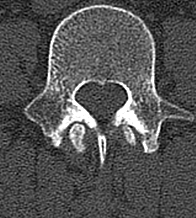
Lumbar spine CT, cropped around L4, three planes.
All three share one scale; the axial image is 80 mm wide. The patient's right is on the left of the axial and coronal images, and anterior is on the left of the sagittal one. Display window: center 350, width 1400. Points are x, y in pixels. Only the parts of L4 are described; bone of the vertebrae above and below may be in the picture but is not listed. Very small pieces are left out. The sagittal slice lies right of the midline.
Image 1, axial, parts of L4: vertebral body of L4 at (104, 44); right pedicle of L4 at (54, 92); left pedicle of L4 at (141, 92); right transverse process of L4 at (33, 108); left transverse process of L4 at (168, 110); right superior articular process of L4 at (54, 128); left superior articular process of L4 at (148, 127); right lamina and pars region of L4 at (51, 109); left lamina and pars region of L4 at (153, 109).
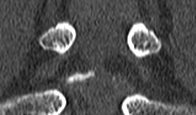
Image 2, coronal, parts of L4: right pedicle of L4 at (62, 36); left pedicle of L4 at (141, 41).
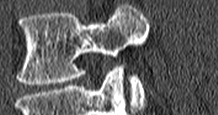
Image 3, sagittal, parts of L4: vertebral body of L4 at (53, 42); right pedicle of L4 at (94, 39); right superior articular process of L4 at (127, 22); right lamina and pars region of L4 at (113, 46); right inferior articular process of L4 at (137, 86).
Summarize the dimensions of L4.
On image 1 the right pedicle is about 13 mm wide and the left pedicle about 11 mm. On image 1 the pedicles lie about 21 mm apart.